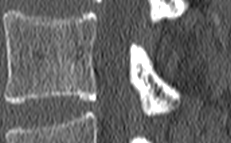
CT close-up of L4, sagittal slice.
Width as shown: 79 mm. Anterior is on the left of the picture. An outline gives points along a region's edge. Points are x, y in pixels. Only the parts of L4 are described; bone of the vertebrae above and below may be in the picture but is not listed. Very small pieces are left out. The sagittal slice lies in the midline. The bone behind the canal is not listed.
Of L4, the slice shows the vertebral body. Body height: about 32 mm anterior, 26 mm central, 31 mm posterior.
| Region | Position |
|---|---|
| vertebral body of L4 | outline 7,11 22,11 30,19 80,19 82,13 93,11 98,17 93,47 98,100 43,95 28,98 24,104 3,101 7,70 1,23 |